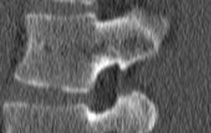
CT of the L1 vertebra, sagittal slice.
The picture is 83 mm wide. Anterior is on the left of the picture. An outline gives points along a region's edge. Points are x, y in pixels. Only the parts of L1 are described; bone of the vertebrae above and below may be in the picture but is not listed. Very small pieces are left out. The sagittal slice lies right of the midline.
- Of L1, the slice shows the vertebral body, the right pedicle, the right superior articular process and the right lamina and pars region.
Vertebral body of L1: outline 79,2 88,2 100,21 95,87 88,94 69,94 16,81 27,41 24,16 71,12.
The right pedicle of L1 is at outline 107,19 118,19 116,64 98,73 95,61 96,37 100,22.
Position of the right superior articular process of L1: outline 133,7 142,9 148,19 162,15 171,23 155,59 148,58 140,40 132,35 127,27 125,16.
Right lamina and pars region of L1: outline 124,16 130,32 140,39 150,60 134,63 125,71 116,64 118,18.